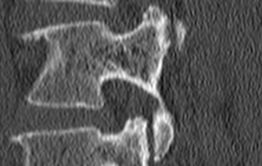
CT of the L3 vertebra, sagittal slice.
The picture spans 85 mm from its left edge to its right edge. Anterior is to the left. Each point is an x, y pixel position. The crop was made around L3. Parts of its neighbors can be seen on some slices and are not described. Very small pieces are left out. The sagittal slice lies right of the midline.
Parts of L3 on this slice: the vertebral body, the right pedicle, the right superior articular process, the right lamina and pars region and the right inferior articular process.
{"vertebral body of L3": "(71, 76)", "right pedicle of L3": "(117, 62)", "right superior articular process of L3": "(154, 29)", "right lamina and pars region of L3": "(146, 72)", "right inferior articular process of L3": "(163, 129)"}